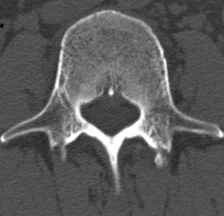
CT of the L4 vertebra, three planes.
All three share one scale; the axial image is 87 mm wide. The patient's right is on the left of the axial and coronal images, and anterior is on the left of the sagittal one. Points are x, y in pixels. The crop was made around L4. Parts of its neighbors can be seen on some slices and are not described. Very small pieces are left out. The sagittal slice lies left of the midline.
Image 1, axial, parts of L4: vertebral body of L4 at (109, 53); right pedicle of L4 at (57, 105); left pedicle of L4 at (163, 108); right transverse process of L4 at (37, 123); left transverse process of L4 at (186, 124); right superior articular process of L4 at (61, 145); left superior articular process of L4 at (160, 160); right lamina and pars region of L4 at (59, 128); left lamina and pars region of L4 at (150, 131); spinous process of L4 at (112, 154).
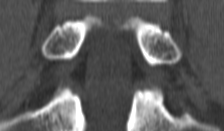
Image 2, coronal, parts of L4: vertebral body of L4 at (133, 22); right pedicle of L4 at (64, 41); left pedicle of L4 at (157, 46).
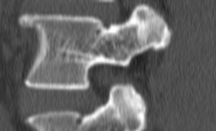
Image 3, sagittal, parts of L4: vertebral body of L4 at (67, 46); left pedicle of L4 at (108, 52); left superior articular process of L4 at (145, 27); left lamina and pars region of L4 at (128, 50).
Widths on image 1: right pedicle about 13 mm, left pedicle about 14 mm. The interpedicular distance on image 1 is about 22 mm.